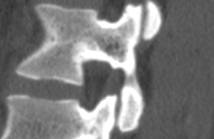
Lumbar spine CT, cropped around L2, sagittal slice.
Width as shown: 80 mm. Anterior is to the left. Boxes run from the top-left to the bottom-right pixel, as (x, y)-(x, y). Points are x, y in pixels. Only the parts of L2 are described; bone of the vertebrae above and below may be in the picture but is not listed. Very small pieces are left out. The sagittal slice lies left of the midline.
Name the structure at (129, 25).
The left superior articular process of L2.
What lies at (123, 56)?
The left lamina and pars region of L2.
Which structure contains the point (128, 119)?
The left inferior articular process of L2.
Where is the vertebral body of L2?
Box (15, 2)-(101, 86).
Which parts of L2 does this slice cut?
The vertebral body, the left pedicle, the left superior articular process, the left lamina and pars region and the left inferior articular process.